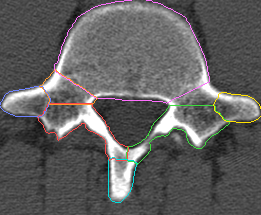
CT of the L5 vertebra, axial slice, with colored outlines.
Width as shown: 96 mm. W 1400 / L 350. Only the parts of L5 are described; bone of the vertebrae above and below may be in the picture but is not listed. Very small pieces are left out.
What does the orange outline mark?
The right pedicle of L5.
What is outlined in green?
The left lamina and pars region of L5.
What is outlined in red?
The right lamina and pars region of L5.
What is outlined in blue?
The right transverse process of L5.
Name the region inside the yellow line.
The left transverse process of L5.
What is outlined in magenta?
The vertebral body of L5.
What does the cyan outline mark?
The spinous process of L5.